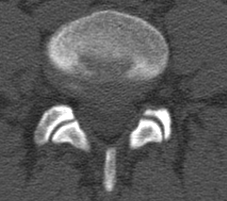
CT of the L4 vertebra, transverse slice.
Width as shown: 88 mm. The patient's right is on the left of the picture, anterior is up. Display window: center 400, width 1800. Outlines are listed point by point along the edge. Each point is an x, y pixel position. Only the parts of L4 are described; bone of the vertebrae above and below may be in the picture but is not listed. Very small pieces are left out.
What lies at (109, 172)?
The spinous process of L4.
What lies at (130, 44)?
The vertebral body of L4.
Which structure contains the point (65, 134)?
The right inferior articular process of L4.
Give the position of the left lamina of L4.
Outline 139,124 143,135 149,143 140,149 131,150 129,149 129,135.
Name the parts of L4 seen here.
The vertebral body, both laminae, both inferior articular processes and the spinous process.